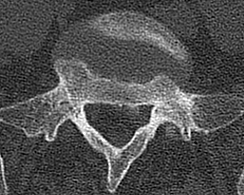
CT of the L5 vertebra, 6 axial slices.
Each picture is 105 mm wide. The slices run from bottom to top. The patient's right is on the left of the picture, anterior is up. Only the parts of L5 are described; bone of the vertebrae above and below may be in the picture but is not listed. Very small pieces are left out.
Image 1, axial, parts of L5: the vertebral body and the left inferior articular process.
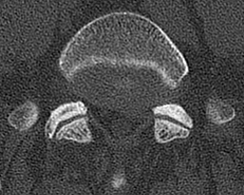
Image 2, axial, parts of L5: the vertebral body, both laminae and both inferior articular processes.
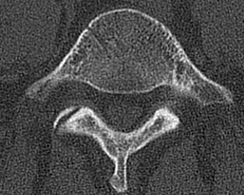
Image 3, axial, parts of L5: the vertebral body, both pedicles, both transverse processes, both laminae with the pars regions, the right inferior articular process and the spinous process.
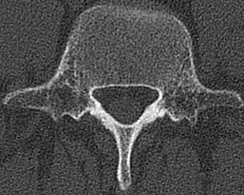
Image 4, axial, parts of L5: the vertebral body, both pedicles, both transverse processes, both laminae with the pars regions and the spinous process.
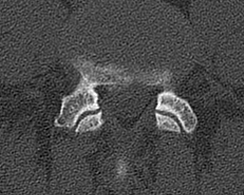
Image 5, axial, parts of L5: the vertebral body, both pedicles, both superior articular processes and the right lamina and pars region.
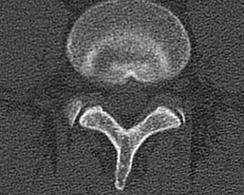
Image 6, axial, parts of L5: both superior articular processes.
The bony canal measures about 13 mm from front to back in the midline. The vertebral body measures about 59 mm across at its waist and 37 mm from front to back.